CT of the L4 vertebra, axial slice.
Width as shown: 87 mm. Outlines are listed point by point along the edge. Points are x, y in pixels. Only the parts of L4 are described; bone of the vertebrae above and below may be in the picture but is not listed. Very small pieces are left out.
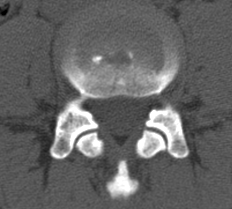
The vertebral body of L4 is at outline 162,33 176,41 180,64 177,77 159,96 121,95 104,101 77,92 61,73 62,64 74,57 87,60 99,55 105,58 105,65 127,65 127,50 139,63 158,70 165,59.
Position of the right pedicle of L4: outline 80,93 92,98 88,99 83,105 83,109 81,109 85,111 71,111 63,115 57,115 68,99 73,98.
Left pedicle of L4: outline 160,99 166,99 173,104 173,109 160,109 159,107 162,105.
The right superior articular process of L4 is at outline 70,111 90,111 98,128 80,135 74,142 73,152 64,160 55,160 49,153 55,126 59,118.
The left superior articular process of L4 is at outline 159,108 173,109 180,115 183,130 190,146 190,154 187,158 176,160 169,155 168,142 163,133 155,128 144,126 151,109 156,110.
The slice cuts L4 through the vertebral body, both pedicles and both superior articular processes.